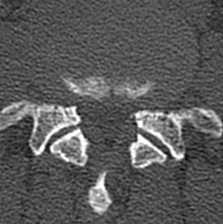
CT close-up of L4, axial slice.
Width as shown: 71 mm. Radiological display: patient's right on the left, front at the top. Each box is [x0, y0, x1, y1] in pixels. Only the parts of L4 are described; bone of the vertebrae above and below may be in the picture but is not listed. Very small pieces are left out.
Right lamina of L4: box [69, 134, 90, 166].
Position of the left lamina of L4: box [128, 142, 150, 170].
Right inferior articular process of L4: box [49, 128, 83, 163].
Position of the left inferior articular process of L4: box [134, 134, 166, 165].
Position of the spinous process of L4: box [85, 175, 114, 216].
- Parts of L4 on this slice: both laminae, both inferior articular processes and the spinous process.